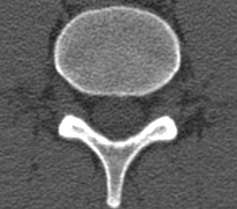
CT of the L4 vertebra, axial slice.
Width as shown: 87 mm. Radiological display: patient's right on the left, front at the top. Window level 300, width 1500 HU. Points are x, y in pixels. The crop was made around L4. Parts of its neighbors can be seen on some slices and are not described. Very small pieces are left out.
- Parts of L4 on this slice: the vertebral body, both laminae and the spinous process.
Vertebral body of L4: (120, 50).
Position of the right lamina of L4: (70, 126).
Position of the left lamina of L4: (164, 128).
Position of the spinous process of L4: (115, 169).